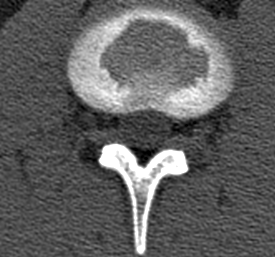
CT close-up of L3, axial slice.
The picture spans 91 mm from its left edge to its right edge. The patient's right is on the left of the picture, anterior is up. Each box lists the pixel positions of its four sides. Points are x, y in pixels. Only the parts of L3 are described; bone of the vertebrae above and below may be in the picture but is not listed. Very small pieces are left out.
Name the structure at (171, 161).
The left lamina of L3.
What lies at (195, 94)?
The vertebral body of L3.
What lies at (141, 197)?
The spinous process of L3.
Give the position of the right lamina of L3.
Box left=98, top=143, right=143, bottom=186.
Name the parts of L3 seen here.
The vertebral body, both laminae and the spinous process.